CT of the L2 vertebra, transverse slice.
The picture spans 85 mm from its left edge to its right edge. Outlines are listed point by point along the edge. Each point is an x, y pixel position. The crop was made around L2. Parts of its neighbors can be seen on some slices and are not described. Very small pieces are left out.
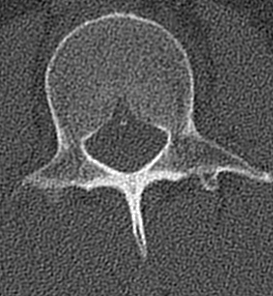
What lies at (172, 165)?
The left lamina and pars region of L2.
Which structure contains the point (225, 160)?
The left transverse process of L2.
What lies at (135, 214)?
The spinous process of L2.
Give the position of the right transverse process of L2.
Outline 44,165 42,186 22,186 22,181 29,174.
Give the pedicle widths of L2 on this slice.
Widths on this slice: right pedicle about 9 mm, left pedicle about 10 mm.